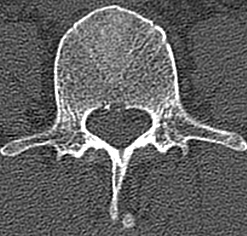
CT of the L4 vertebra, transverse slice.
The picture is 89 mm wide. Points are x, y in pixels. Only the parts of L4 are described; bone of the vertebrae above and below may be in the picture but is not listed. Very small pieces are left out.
The slice cuts L4 through the vertebral body, both pedicles, both transverse processes, both laminae with the pars regions and the spinous process. The interpedicular distance on this slice is about 24 mm.
Vertebral body of L4: (114, 59).
The right pedicle of L4 is at (63, 120).
The left pedicle of L4 is at (176, 114).
Right transverse process of L4: (16, 146).
Position of the left transverse process of L4: (200, 131).
The right lamina and pars region of L4 is at (76, 142).
The left lamina and pars region of L4 is at (163, 138).
The spinous process of L4 is at (118, 174).